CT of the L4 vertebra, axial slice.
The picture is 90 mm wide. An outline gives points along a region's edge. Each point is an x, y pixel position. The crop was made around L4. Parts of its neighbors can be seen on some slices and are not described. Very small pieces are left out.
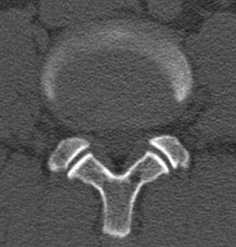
The slice cuts L4 through the vertebral body, both laminae, both inferior articular processes and the spinous process.
The vertebral body of L4 is at outline 107,24 132,25 177,45 187,58 192,74 193,87 187,101 175,102 156,63 128,48 102,48 80,53 76,61 70,61 61,68 56,77 56,97 50,100 43,88 48,58 67,40 93,27.
Right lamina of L4: outline 95,158 118,174 118,188 111,188 99,193 81,181 92,170.
Left lamina of L4: outline 144,154 149,166 158,179 147,184 139,194 126,189 118,189 118,174 123,173.
The right inferior articular process of L4 is at outline 90,151 95,156 92,171 81,180 67,179 68,169 83,154.
Position of the left inferior articular process of L4: outline 147,150 152,150 164,158 171,169 169,175 157,177 153,173 144,158.
Spinous process of L4: outline 110,188 138,193 131,233 121,240 103,233 100,193.